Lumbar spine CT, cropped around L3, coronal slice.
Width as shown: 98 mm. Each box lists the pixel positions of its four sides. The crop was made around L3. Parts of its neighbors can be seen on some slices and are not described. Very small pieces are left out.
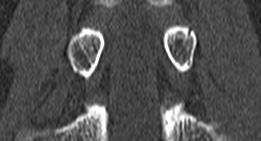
The slice cuts L3 through both pedicles. On this slice the right pedicle is about 14 mm wide and the left pedicle about 13 mm. On this slice the pedicles lie about 24 mm apart.
The right pedicle of L3 is at box left=67, top=26, right=105, bottom=79.
Position of the left pedicle of L3: box left=162, top=23, right=198, bottom=74.